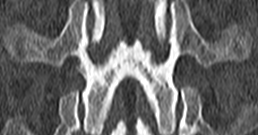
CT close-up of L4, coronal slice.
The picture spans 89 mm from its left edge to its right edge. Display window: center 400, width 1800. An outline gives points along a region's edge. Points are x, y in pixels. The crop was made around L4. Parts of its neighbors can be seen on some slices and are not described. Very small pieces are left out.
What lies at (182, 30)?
The left superior articular process of L4.
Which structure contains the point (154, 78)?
The left lamina and pars region of L4.
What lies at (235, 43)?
The left transverse process of L4.
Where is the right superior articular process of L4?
Outline 73,0 89,0 88,47 69,43 62,32.